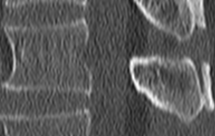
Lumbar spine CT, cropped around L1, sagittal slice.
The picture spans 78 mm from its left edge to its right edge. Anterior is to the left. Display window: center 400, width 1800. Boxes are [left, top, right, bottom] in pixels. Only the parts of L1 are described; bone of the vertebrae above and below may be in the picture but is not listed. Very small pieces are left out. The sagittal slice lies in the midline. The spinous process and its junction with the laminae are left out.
Parts of L1 on this slice: the vertebral body. The body is about 25 mm high at the front, 25 mm centrally and 29 mm at the back. The bony canal measures about 13 mm from front to back in the midline.
{"vertebral body of L1": "box [1, 15, 94, 98]"}